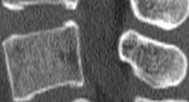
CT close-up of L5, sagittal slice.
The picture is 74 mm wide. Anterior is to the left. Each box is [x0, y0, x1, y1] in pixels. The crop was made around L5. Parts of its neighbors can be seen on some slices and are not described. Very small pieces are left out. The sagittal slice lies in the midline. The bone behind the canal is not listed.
Findings: Parts of L5 on this slice: the vertebral body. The bony canal measures about 14 mm from front to back in the midline.
The vertebral body of L5 is at box [1, 19, 85, 101].